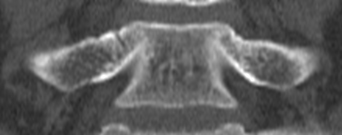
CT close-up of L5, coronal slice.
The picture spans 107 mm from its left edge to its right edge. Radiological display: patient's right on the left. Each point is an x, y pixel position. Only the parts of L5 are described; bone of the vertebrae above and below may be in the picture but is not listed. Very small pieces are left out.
Of L5, the slice shows the vertebral body, both pedicles and both transverse processes.
Vertebral body of L5: (178, 68).
Position of the right pedicle of L5: (102, 58).
Left pedicle of L5: (253, 60).
Position of the right transverse process of L5: (52, 67).
The left transverse process of L5 is at (297, 64).